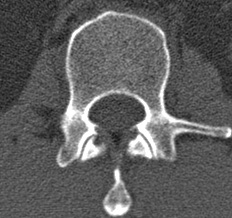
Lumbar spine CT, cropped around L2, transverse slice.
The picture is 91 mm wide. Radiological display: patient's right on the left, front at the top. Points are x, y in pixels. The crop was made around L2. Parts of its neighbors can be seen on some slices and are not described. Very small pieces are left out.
Findings: The slice cuts L2 through the vertebral body, both pedicles, the left transverse process, both superior articular processes and both laminae with the pars regions. On this slice the right pedicle is about 10 mm wide and the left pedicle about 9 mm. The interpedicular distance on this slice is about 21 mm.
The vertebral body of L2 is at (116, 52).
Right pedicle of L2: (75, 107).
Position of the left pedicle of L2: (157, 106).
The left transverse process of L2 is at (184, 126).
Right superior articular process of L2: (70, 151).
Left superior articular process of L2: (162, 147).
Right lamina and pars region of L2: (67, 123).
Position of the left lamina and pars region of L2: (164, 122).